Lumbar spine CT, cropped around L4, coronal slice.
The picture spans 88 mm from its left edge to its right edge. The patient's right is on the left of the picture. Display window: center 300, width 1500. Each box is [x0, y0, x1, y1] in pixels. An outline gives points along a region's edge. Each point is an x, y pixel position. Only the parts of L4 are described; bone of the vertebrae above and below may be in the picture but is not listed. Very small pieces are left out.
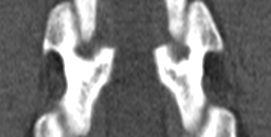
Position of the right superior articular process of L4: box [42, 2, 82, 52].
The left superior articular process of L4 is at box [180, 0, 219, 49].
Right lamina and pars region of L4: box [58, 47, 116, 118].
Left lamina and pars region of L4: outline 217,34 221,36 223,50 208,52 205,56 203,88 207,100 197,101 191,107 187,107 180,116 171,92 158,81 153,49 169,46 173,49 174,58 180,60 187,55 188,46 208,49 217,45 219,43 215,39.
The right inferior articular process of L4 is at box [59, 104, 91, 135].
Left inferior articular process of L4: box [180, 101, 206, 132].
Findings: Of L4, the slice shows both superior articular processes, both laminae with the pars regions and both inferior articular processes.